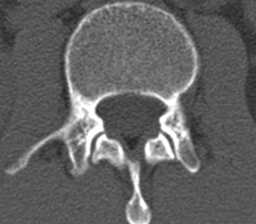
CT of the L2 vertebra, transverse slice.
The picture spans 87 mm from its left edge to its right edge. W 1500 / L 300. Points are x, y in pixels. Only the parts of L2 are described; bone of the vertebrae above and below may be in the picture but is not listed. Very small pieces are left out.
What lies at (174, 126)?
The left superior articular process of L2.
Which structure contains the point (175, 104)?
The left pedicle of L2.
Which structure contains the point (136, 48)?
The vertebral body of L2.
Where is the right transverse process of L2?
(58, 133).
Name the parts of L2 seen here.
The vertebral body, both pedicles, the right transverse process, both superior articular processes and the right lamina and pars region.